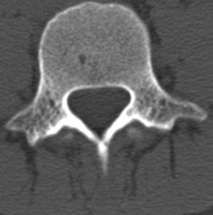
CT close-up of L4, axial slice.
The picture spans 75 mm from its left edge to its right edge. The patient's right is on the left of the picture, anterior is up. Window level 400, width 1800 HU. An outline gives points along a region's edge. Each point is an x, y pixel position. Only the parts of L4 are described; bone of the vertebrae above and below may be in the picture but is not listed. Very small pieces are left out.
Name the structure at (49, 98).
The right pedicle of L4.
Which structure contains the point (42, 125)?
The right lamina and pars region of L4.
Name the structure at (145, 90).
The left pedicle of L4.
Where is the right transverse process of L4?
Outline 26,107 30,114 28,127 16,132 6,130 3,124.
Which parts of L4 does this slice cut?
The vertebral body, both pedicles, both transverse processes and both laminae with the pars regions.
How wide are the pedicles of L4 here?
Widths on this slice: right pedicle about 12 mm, left pedicle about 12 mm.